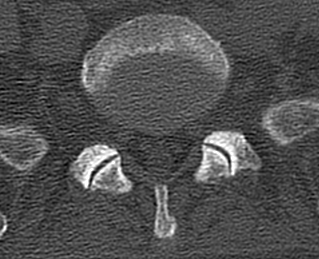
Lumbar spine CT, cropped around L5, transverse slice.
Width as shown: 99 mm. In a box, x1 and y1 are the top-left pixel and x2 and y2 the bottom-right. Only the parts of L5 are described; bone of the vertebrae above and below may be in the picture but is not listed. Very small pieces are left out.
Findings: The slice cuts L5 through the vertebral body, both laminae, both inferior articular processes and the spinous process.
Vertebral body of L5: box x1=82 y1=14 x2=230 y2=92.
The right lamina of L5 is at box x1=107 y1=165 x2=134 y2=193.
Left lamina of L5: box x1=194 y1=153 x2=217 y2=184.
The right inferior articular process of L5 is at box x1=91 y1=156 x2=120 y2=191.
Position of the left inferior articular process of L5: box x1=201 y1=144 x2=230 y2=182.
Spinous process of L5: box x1=154 y1=196 x2=179 y2=240.